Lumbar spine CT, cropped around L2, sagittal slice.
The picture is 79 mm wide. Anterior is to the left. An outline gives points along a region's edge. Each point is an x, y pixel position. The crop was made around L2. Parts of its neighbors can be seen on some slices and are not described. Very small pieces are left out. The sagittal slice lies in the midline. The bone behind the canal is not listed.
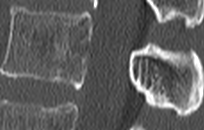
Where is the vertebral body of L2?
Outline 11,7 26,7 33,12 92,13 94,32 87,47 87,84 82,91 57,82 1,76.
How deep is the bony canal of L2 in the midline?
Midline anteroposterior diameter of the bony canal: about 16 mm.